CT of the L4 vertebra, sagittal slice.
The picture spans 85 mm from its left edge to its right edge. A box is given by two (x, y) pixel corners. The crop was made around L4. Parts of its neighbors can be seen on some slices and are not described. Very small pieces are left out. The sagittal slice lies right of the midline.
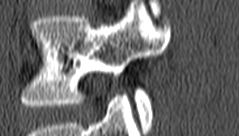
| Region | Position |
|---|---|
| vertebral body of L4 | box (19, 16)-(101, 106) |
| right pedicle of L4 | box (90, 23)-(115, 73) |
| right superior articular process of L4 | box (117, 0)-(171, 56) |
| right lamina and pars region of L4 | box (111, 24)-(148, 75) |
| right inferior articular process of L4 | box (133, 94)-(154, 135) |
Parts of L4 on this slice: the vertebral body, the right pedicle, the right superior articular process, the right lamina and pars region and the right inferior articular process.